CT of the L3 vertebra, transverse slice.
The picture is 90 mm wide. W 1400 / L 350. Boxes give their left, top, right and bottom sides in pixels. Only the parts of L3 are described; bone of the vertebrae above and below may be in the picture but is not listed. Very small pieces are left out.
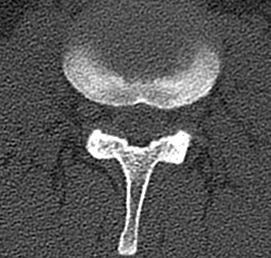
{"vertebral body of L3": "box left=62, top=39, right=221, bottom=111", "right lamina of L3": "box left=86, top=130, right=138, bottom=172", "left lamina of L3": "box left=136, top=131, right=191, bottom=173", "spinous process of L3": "box left=117, top=172, right=151, bottom=256"}
The slice cuts L3 through the vertebral body, both laminae and the spinous process.